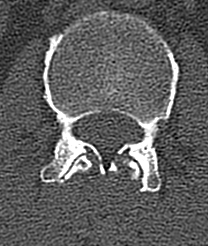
CT of the L2 vertebra, transverse slice.
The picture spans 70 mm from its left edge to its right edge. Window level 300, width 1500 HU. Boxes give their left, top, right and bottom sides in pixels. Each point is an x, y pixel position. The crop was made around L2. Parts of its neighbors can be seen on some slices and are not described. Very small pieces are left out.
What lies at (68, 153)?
The right superior articular process of L2.
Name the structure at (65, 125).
The right pedicle of L2.
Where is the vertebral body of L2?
Box left=41, top=10, right=180, bottom=127.
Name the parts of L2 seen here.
The vertebral body, both pedicles, both superior articular processes and the right lamina and pars region.